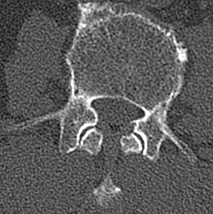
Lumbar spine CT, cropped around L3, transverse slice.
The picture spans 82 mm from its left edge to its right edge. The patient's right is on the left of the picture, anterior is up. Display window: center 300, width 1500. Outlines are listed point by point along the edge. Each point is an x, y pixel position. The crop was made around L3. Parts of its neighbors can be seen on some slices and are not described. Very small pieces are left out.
Of L3, the slice shows the vertebral body, both pedicles, both transverse processes, both superior articular processes and both laminae with the pars regions.
{"vertebral body of L3": "outline (89, 1) (143, 11) (173, 29) (189, 61) (183, 85) (169, 105) (139, 107) (99, 99) (69, 83) (65, 53) (81, 13) (77, 5)", "right pedicle of L3": "outline (69, 84) (96, 96) (98, 100) (93, 103) (93, 108) (64, 107) (69, 96)", "left pedicle of L3": "outline (156, 105) (169, 106) (167, 122) (144, 116) (140, 108) (142, 106)", "right transverse process of L3": "outline (59, 109) (62, 109) (60, 119) (45, 121) (27, 129) (8, 131) (10, 126)", "left transverse process of L3": "outline (170, 131) (198, 155) (197, 162) (190, 162) (169, 139)", "right superior articular process of L3": "outline (87, 107) (97, 111) (98, 123) (83, 132) (77, 150) (70, 154) (57, 152) (61, 126)", "left superior articular process of L3": "outline (142, 116) (154, 121) (164, 137) (160, 158) (156, 162) (151, 162) (143, 156) (142, 140) (133, 131) (133, 126) (130, 122)", "right lamina and pars region of L3": "outline (64, 107) (87, 108) (73, 116) (60, 128) (59, 119)", "left lamina and pars region of L3": "outline (144, 117) (152, 117) (167, 122) (170, 128) (169, 138) (164, 140) (164, 138) (157, 125) (153, 121) (145, 117)"}